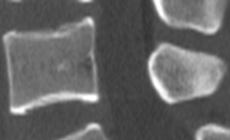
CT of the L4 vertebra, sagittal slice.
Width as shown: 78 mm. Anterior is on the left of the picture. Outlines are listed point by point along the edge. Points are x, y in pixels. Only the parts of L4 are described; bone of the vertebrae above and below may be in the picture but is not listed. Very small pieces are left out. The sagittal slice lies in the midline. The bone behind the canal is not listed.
- The slice cuts L4 through the vertebral body.
- The bony canal measures about 16 mm from front to back in the midline.
Position of the vertebral body of L4: outline 81,17 94,17 99,23 96,55 102,105 57,103 45,106 43,112 31,112 27,118 12,118 7,112 2,35 12,29 50,29 76,23.